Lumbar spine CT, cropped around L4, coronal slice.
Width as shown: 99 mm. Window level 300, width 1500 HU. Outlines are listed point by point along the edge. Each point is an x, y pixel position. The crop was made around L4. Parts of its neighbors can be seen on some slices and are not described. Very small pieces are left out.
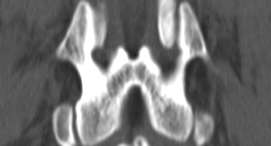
Right superior articular process of L4: outline 79,0 89,0 97,12 101,45 93,52 72,52 66,38 73,9.
The left superior articular process of L4 is at outline 184,0 192,4 202,32 197,44 189,49 180,49 176,41 178,6.
Position of the right lamina and pars region of L4: outline 66,34 73,52 92,51 97,63 104,70 117,46 124,46 134,59 134,87 123,107 122,126 112,137 102,132 93,108 84,101 78,101 80,79 74,67 55,56.
Position of the left lamina and pars region of L4: outline 202,32 209,55 218,66 220,75 217,77 212,75 200,58 192,60 186,69 188,101 180,103 170,111 166,130 163,134 158,134 149,123 140,90 134,87 134,58 139,47 148,44 163,74 168,75 174,68 178,47 191,48 197,43.
Position of the right inferior articular process of L4: outline 76,101 85,101 95,110 99,125 107,138 100,145 83,145 79,142 75,128.
The left inferior articular process of L4 is at outline 189,100 193,108 193,129 189,139 176,142 166,138 162,135 168,113 174,106.
Of L4, the slice shows both superior articular processes, both laminae with the pars regions and both inferior articular processes.